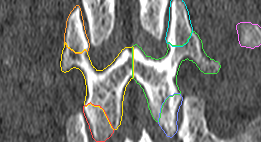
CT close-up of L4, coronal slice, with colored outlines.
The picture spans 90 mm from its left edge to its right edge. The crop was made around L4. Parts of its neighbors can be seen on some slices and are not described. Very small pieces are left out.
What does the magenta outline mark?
The left transverse process of L4.
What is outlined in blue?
The left inferior articular process of L4.
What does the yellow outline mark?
The right lamina and pars region of L4.
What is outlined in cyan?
The left superior articular process of L4.
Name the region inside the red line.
The right inferior articular process of L4.
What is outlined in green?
The left lamina and pars region of L4.
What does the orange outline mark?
The right superior articular process of L4.